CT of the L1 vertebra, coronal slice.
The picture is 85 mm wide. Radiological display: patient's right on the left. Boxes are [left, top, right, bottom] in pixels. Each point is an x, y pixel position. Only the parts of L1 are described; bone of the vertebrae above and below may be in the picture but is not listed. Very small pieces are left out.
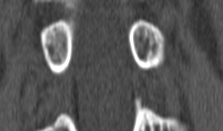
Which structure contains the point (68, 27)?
The vertebral body of L1.
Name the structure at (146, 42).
The left pedicle of L1.
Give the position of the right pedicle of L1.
Box [41, 23, 73, 75].
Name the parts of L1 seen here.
The vertebral body and both pedicles.
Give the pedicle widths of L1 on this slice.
On this slice the right pedicle is about 13 mm wide and the left pedicle about 14 mm.